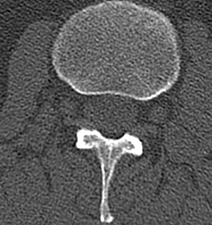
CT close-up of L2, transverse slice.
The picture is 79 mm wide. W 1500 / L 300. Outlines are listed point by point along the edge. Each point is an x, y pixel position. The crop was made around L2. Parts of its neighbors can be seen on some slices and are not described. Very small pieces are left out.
{"vertebral body of L2": "outline 112,0 161,11 179,33 180,79 159,99 82,97 55,76 50,50 59,27 83,7", "right lamina of L2": "outline 80,128 97,129 110,138 109,164 101,165 93,151 75,147 75,134", "left lamina of L2": "outline 127,132 143,142 143,155 135,157 128,154 117,164 109,164 110,138 117,139", "spinous process of L2": "outline 114,163 117,164 109,198 109,205 114,221 104,224 99,221 100,166"}
The slice cuts L2 through the vertebral body, both laminae and the spinous process.